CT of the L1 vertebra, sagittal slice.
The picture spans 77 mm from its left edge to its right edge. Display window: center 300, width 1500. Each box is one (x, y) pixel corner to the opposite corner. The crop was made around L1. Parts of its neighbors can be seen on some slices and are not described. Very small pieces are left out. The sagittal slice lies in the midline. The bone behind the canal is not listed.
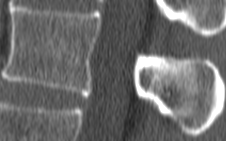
Parts of L1 on this slice: the vertebral body. Body height: about 27 mm anterior, 26 mm central, 29 mm posterior. The bony canal measures about 15 mm from front to back in the midline.
{"vertebral body of L1": "box (0, 1) to (102, 99)"}